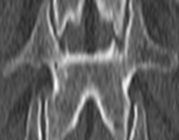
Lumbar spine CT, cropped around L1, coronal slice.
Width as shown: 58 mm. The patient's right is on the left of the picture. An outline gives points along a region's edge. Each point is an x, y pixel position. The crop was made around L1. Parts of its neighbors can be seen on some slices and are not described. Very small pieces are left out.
Parts of L1 on this slice: both transverse processes, both superior articular processes, both laminae with the pars regions and both inferior articular processes.
{"right transverse process of L1": "outline 22,54 20,67 11,76 4,77 2,64", "left transverse process of L1": "outline 152,43 159,44 167,53 171,50 176,52 178,62 172,72 160,73 157,68 154,69", "right superior articular process of L1": "outline 44,0 51,3 51,14 59,32 59,44 53,49 44,49 31,40 38,8", "left superior articular process of L1": "outline 129,0 141,3 148,36 145,44 138,49 125,49 123,45", "right lamina and pars region of L1": "outline 30,37 45,49 59,44 62,49 68,47 73,52 91,54 91,99 74,133 67,133 58,106 44,100 52,86 49,70 46,67 38,72 19,68", "left lamina and pars region of L1": "outline 149,35 154,69 135,75 130,87 131,104 124,105 118,112 110,132 91,99 91,54 105,49 113,40 119,48 125,45 126,49 137,49", "right inferior articular process of L1": "outline 43,99 51,99 61,110 67,138 44,139", "left inferior articular process of L1": "outline 131,104 128,136 126,139 115,139 110,133 113,121 122,106"}